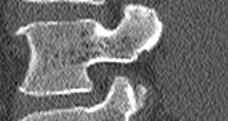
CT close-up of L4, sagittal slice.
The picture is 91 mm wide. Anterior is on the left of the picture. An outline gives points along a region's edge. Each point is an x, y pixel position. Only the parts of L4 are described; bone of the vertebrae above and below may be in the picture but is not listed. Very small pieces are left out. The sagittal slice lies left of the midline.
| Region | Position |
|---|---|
| vertebral body of L4 | outline (76, 19) (98, 21) (94, 65) (88, 72) (96, 84) (93, 92) (57, 97) (17, 92) (29, 53) (22, 36) (7, 36) (33, 22) |
| left pedicle of L4 | outline (97, 22) (101, 22) (106, 28) (115, 27) (115, 60) (120, 64) (109, 62) (94, 64) (93, 54) (96, 50) (93, 39) (97, 36) (95, 33) |
| left superior articular process of L4 | outline (125, 4) (143, 4) (160, 15) (159, 20) (165, 25) (163, 36) (150, 52) (126, 46) (128, 42) (116, 26) |
| left lamina and pars region of L4 | outline (116, 26) (124, 33) (128, 42) (126, 45) (128, 47) (139, 47) (143, 53) (140, 56) (141, 59) (132, 64) (120, 64) (115, 61) |
| left inferior articular process of L4 | outline (137, 84) (145, 85) (147, 88) (146, 105) (144, 108) (139, 106) (137, 101) (137, 92) (135, 90) |
Parts of L4 on this slice: the vertebral body, the left pedicle, the left superior articular process, the left lamina and pars region and the left inferior articular process.